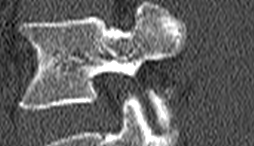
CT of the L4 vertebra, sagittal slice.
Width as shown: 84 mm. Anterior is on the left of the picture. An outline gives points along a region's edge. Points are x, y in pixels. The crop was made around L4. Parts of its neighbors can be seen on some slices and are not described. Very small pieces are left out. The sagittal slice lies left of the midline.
The slice cuts L4 through the vertebral body, the left pedicle, the left superior articular process, the left lamina and pars region and the left inferior articular process.
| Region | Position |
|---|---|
| vertebral body of L4 | outline 91,15 114,26 108,55 110,75 96,77 101,96 94,103 77,106 20,109 16,103 33,76 35,59 16,27 31,20 82,20 |
| left pedicle of L4 | outline 114,26 130,29 135,36 138,62 132,76 110,74 108,54 |
| left superior articular process of L4 | outline 141,2 156,2 185,20 187,32 182,54 159,61 144,42 135,38 129,27 |
| left lamina and pars region of L4 | outline 135,38 145,42 159,62 148,62 135,77 128,77 136,71 135,63 138,61; outline 144,87 153,87 157,90 173,90 173,94 172,96 145,97 141,92 |
| left inferior articular process of L4 | outline 148,96 174,97 168,109 174,112 174,118 170,122 170,131 161,131 155,126 155,118 146,97 |